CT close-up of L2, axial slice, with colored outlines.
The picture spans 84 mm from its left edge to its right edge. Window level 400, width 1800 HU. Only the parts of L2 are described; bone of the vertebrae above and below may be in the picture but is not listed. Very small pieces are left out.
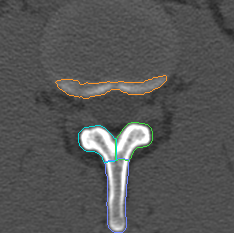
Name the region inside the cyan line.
The right lamina of L2.
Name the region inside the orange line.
The vertebral body of L2.
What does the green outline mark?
The left lamina of L2.
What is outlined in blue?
The spinous process of L2.